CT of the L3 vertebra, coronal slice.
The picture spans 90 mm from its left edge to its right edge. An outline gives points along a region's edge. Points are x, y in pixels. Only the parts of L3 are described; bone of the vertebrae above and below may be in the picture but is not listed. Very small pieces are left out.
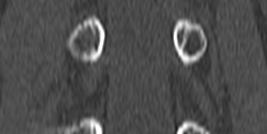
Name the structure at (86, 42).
The right pedicle of L3.
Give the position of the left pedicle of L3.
Outline (179, 17) (197, 20) (205, 29) (207, 50) (196, 65) (183, 65) (174, 50) (173, 27).
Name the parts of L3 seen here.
Both pedicles.
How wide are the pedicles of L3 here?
Widths on this slice: right pedicle about 12 mm, left pedicle about 11 mm.